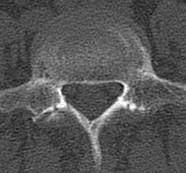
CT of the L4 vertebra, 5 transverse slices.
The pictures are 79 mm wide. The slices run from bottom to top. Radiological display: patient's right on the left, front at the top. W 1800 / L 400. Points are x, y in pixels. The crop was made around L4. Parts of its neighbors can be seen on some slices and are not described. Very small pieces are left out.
Image 1, axial, parts of L4: right inferior articular process of L4 at (59, 115).
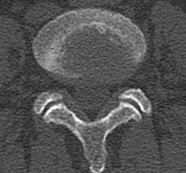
Image 2, axial, parts of L4: vertebral body of L4 at (51, 42); right lamina of L4 at (68, 118); left lamina of L4 at (116, 117); right inferior articular process of L4 at (52, 113); left inferior articular process of L4 at (130, 110); spinous process of L4 at (94, 143).
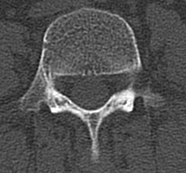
Image 3, axial, parts of L4: vertebral body of L4 at (84, 42); right pedicle of L4 at (41, 83); left pedicle of L4 at (132, 82); right transverse process of L4 at (23, 99); right lamina and pars region of L4 at (58, 102); left lamina and pars region of L4 at (123, 100); spinous process of L4 at (93, 130).
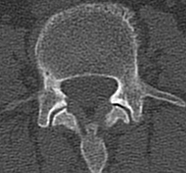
Image 4, axial, parts of L4: vertebral body of L4 at (100, 38); right pedicle of L4 at (49, 85); left pedicle of L4 at (135, 82); right transverse process of L4 at (12, 105); left transverse process of L4 at (153, 92); right superior articular process of L4 at (53, 103); left superior articular process of L4 at (136, 108); right lamina and pars region of L4 at (40, 96); left lamina and pars region of L4 at (139, 95).
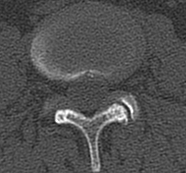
Image 5, axial, parts of L4: left superior articular process of L4 at (128, 99).
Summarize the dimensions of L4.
- Widths on image 4: right pedicle about 8 mm, left pedicle about 10 mm.
- On image 4 the pedicles lie about 24 mm apart.
- The bony canal measures about 13 mm from front to back in the midline.
- The body is about 46 mm wide and 30 mm deep at mid-height.